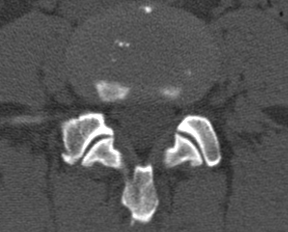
Lumbar spine CT, cropped around L4, axial slice.
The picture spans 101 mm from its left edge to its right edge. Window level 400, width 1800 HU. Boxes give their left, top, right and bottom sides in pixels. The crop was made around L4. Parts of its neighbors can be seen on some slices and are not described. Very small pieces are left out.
Right lamina of L4: box left=107, top=147, right=124, bottom=170.
The left lamina of L4 appears in 2 pieces: box left=142, top=164, right=154, bottom=177; box left=162, top=145, right=181, bottom=168.
The right inferior articular process of L4 is at box left=80, top=136, right=114, bottom=168.
Position of the left inferior articular process of L4: box left=173, top=133, right=203, bottom=167.
Spinous process of L4: box left=120, top=174, right=159, bottom=225.
Of L4, the slice shows both laminae, both inferior articular processes and the spinous process.